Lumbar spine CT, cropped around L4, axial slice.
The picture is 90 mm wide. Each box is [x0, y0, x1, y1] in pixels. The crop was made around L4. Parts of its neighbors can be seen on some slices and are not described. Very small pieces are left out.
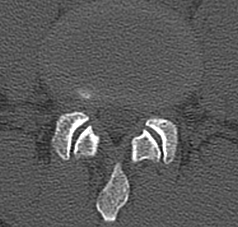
Of L4, the slice shows both laminae, both inferior articular processes and the spinous process.
{"right lamina of L4": "box [84, 132, 99, 157]", "left lamina of L4": "box [131, 135, 149, 162]", "right inferior articular process of L4": "box [74, 126, 94, 159]", "left inferior articular process of L4": "box [141, 130, 162, 163]", "spinous process of L4": "box [97, 163, 132, 222]"}